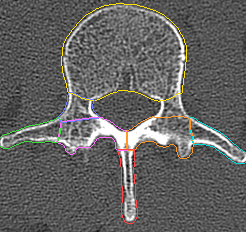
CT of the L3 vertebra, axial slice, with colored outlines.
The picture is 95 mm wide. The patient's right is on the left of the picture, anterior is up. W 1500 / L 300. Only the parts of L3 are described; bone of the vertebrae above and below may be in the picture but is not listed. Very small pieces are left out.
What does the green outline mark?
The right transverse process of L3.
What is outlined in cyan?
The left transverse process of L3.
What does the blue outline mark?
The right pedicle of L3.
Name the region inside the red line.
The spinous process of L3.
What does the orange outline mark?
The left lamina and pars region of L3.
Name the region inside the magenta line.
The right lamina and pars region of L3.
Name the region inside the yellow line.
The vertebral body of L3.